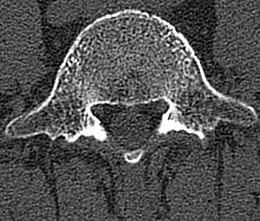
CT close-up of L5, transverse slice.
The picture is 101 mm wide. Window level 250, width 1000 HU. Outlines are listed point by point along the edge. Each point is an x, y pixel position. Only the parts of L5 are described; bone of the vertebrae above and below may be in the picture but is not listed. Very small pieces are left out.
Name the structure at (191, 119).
The left lamina and pars region of L5.
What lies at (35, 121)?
The right transverse process of L5.
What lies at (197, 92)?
The left pedicle of L5.
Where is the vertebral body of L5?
Outline 124,8 165,18 186,36 205,67 168,101 158,97 135,106 93,107 53,77 86,24.
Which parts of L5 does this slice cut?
The vertebral body, both pedicles, both transverse processes, the left superior articular process and both laminae with the pars regions.